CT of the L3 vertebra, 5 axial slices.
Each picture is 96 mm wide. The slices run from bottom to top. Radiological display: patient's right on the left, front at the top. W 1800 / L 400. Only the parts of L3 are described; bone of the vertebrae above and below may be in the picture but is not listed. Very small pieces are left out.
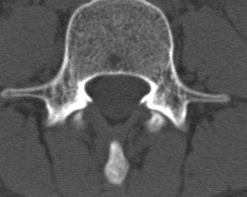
Image 1, axial, parts of L3: the left inferior articular process and the spinous process.
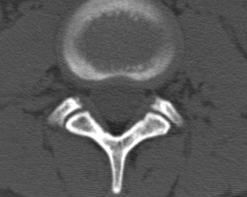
Image 2, axial, parts of L3: both laminae, both inferior articular processes and the spinous process.
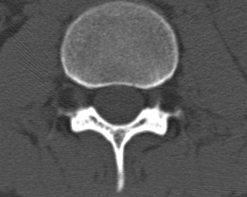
Image 3, axial, parts of L3: the vertebral body, both laminae and the spinous process.
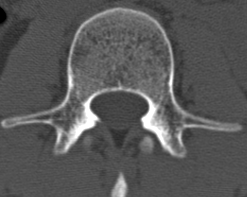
Image 4, axial, parts of L3: the vertebral body, both pedicles, both transverse processes, both superior articular processes and both laminae with the pars regions.
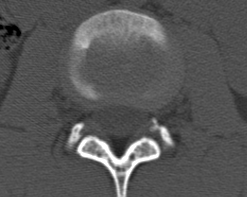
Image 5, axial, parts of L3: the vertebral body and both superior articular processes.
Width of the right pedicle on image 4: about 11 mm. The body is about 42 mm wide and 32 mm deep at mid-height.